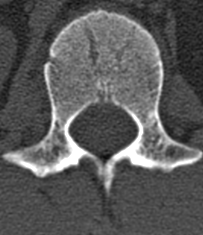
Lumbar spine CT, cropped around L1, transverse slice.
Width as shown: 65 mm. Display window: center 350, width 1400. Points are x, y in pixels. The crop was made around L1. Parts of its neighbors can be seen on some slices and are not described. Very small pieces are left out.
{"vertebral body of L1": "(102, 56)", "right pedicle of L1": "(59, 126)", "left pedicle of L1": "(151, 126)", "right transverse process of L1": "(20, 157)", "left transverse process of L1": "(183, 155)", "right lamina and pars region of L1": "(53, 156)", "left lamina and pars region of L1": "(148, 153)", "spinous process of L1": "(107, 180)"}
Of L1, the slice shows the vertebral body, both pedicles, both transverse processes, both laminae with the pars regions and the spinous process. On this slice the right pedicle is about 6 mm wide and the left pedicle about 8 mm. The interpedicular distance on this slice is about 21 mm.